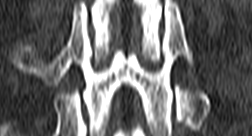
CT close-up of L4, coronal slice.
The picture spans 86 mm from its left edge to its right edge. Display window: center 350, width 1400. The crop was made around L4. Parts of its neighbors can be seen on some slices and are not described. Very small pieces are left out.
- Of L4, the slice shows the right transverse process, both superior articular processes, both laminae with the pars regions and both inferior articular processes.